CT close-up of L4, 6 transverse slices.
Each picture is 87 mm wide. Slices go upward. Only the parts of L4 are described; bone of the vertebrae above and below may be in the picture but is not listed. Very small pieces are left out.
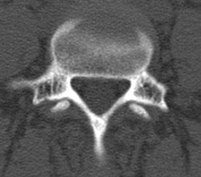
Image 1, axial, parts of L4: both inferior articular processes.
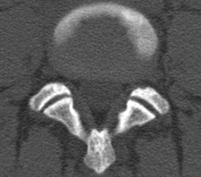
Image 2, axial, parts of L4: the vertebral body, both laminae, both inferior articular processes and the spinous process.
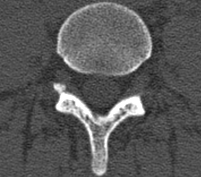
Image 3, axial, parts of L4: the vertebral body, both laminae and the spinous process.
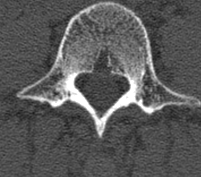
Image 4, axial, parts of L4: the vertebral body, both pedicles, both transverse processes and both laminae with the pars regions.
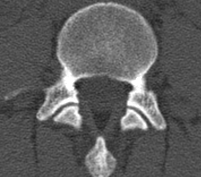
Image 5, axial, parts of L4: the vertebral body, both pedicles, the right transverse process and both superior articular processes.
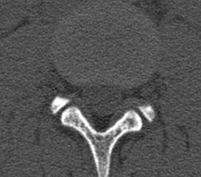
Image 6, axial, parts of L4: both superior articular processes.
On image 4 the right pedicle is about 11 mm wide and the left pedicle about 12 mm. The interpedicular distance on image 4 is about 23 mm. The body is about 44 mm wide and 32 mm deep at mid-height.